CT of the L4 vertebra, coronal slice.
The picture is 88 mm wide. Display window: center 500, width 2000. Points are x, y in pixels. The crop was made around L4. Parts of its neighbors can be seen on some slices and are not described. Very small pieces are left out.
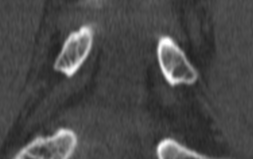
Findings: Parts of L4 on this slice: both pedicles. The interpedicular distance on this slice is about 24 mm.
The right pedicle of L4 is at (77, 46).
Left pedicle of L4: (175, 67).